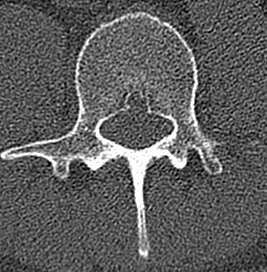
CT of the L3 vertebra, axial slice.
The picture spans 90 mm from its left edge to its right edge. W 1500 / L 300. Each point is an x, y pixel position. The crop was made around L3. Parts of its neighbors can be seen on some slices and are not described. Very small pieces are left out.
Position of the vertebral body of L3: (137, 62).
Position of the right pedicle of L3: (86, 124).
The left pedicle of L3 is at (185, 125).
Position of the right transverse process of L3: (46, 148).
Right lamina and pars region of L3: (94, 151).
The left lamina and pars region of L3 is at (176, 149).
The spinous process of L3 is at (143, 243).
Of L3, the slice shows the vertebral body, both pedicles, the right transverse process, both laminae with the pars regions and the spinous process. On this slice the right pedicle is about 9 mm wide and the left pedicle about 9 mm. The interpedicular distance on this slice is about 23 mm.